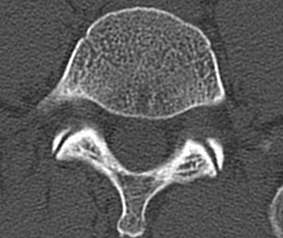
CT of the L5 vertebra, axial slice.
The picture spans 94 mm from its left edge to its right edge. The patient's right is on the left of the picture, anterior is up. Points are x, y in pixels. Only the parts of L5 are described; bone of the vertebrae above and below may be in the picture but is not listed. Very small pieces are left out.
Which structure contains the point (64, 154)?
The right inferior articular process of L5.
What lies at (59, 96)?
The right pedicle of L5.
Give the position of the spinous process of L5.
(135, 196).